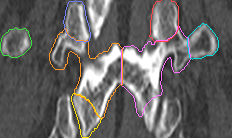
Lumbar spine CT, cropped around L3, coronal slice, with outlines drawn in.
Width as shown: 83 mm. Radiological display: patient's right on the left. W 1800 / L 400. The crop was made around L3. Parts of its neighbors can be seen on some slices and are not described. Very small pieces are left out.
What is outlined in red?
The left superior articular process of L3.
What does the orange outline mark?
The right lamina and pars region of L3.
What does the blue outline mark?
The right superior articular process of L3.
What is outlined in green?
The right transverse process of L3.
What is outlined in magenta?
The left lamina and pars region of L3.
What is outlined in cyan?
The left transverse process of L3.
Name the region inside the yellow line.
The right inferior articular process of L3.